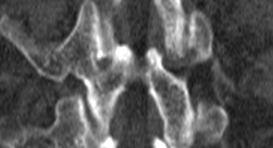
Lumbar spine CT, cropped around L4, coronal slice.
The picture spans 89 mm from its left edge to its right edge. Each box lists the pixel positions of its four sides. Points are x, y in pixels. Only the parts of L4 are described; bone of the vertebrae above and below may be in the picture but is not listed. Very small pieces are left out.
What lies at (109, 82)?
The right lamina and pars region of L4.
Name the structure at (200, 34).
The left superior articular process of L4.
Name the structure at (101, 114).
The right inferior articular process of L4.
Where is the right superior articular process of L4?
Box left=71, top=0, right=115, bottom=58.
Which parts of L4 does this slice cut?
The right transverse process, both superior articular processes, both laminae with the pars regions and both inferior articular processes.